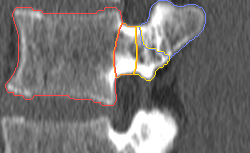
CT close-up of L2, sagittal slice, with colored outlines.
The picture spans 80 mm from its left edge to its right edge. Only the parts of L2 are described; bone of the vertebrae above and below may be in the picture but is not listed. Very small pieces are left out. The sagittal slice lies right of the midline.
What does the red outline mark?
The vertebral body of L2.
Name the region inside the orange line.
The right pedicle of L2.
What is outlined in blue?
The right superior articular process of L2.
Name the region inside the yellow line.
The right lamina and pars region of L2.